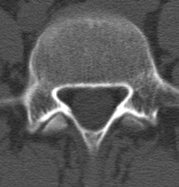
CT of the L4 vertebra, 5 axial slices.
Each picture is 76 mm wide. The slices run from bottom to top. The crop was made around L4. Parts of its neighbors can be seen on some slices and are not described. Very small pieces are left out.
Image 1, axial, parts of L4: both inferior articular processes.
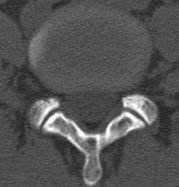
Image 2, axial, parts of L4: the vertebral body, both laminae, both inferior articular processes and the spinous process.
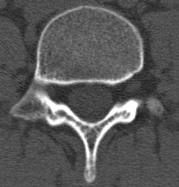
Image 3, axial, parts of L4: the vertebral body, the right pedicle, the right transverse process, the right lamina and pars region, the left lamina and the spinous process.
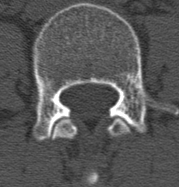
Image 4, axial, parts of L4: the vertebral body, both pedicles, the left transverse process, both superior articular processes and both laminae with the pars regions.
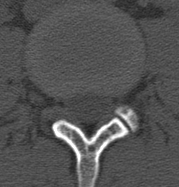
Image 5, axial, parts of L4: the left superior articular process.
Summary: Widths on image 4: right pedicle about 10 mm, left pedicle about 12 mm. On image 4 the pedicles lie about 24 mm apart. The body is about 47 mm wide and 33 mm deep at mid-height.